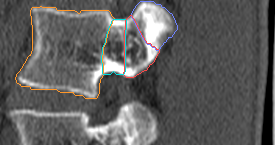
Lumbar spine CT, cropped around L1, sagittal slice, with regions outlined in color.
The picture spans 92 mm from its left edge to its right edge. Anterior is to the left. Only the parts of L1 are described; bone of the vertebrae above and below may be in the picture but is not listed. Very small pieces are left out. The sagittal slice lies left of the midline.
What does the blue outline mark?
The left superior articular process of L1.
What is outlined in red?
The left lamina and pars region of L1.
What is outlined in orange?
The vertebral body of L1.
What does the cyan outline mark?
The left pedicle of L1.